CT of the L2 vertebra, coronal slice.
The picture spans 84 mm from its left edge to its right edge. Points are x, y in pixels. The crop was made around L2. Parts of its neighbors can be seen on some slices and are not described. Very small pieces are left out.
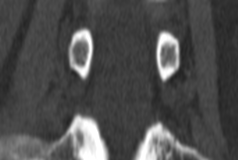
The slice cuts L2 through both pedicles. On this slice the pedicles lie about 22 mm apart.
Right pedicle of L2: (80, 50).
Left pedicle of L2: (168, 49).